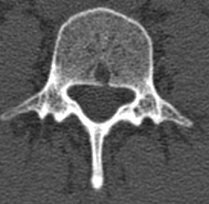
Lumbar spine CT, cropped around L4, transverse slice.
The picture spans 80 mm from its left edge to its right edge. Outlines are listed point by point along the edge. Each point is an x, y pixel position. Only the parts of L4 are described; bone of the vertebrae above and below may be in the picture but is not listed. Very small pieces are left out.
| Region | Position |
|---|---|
| vertebral body of L4 | outline (90, 6) (129, 13) (153, 37) (153, 69) (127, 90) (107, 85) (103, 64) (96, 64) (97, 87) (66, 84) (50, 67) (55, 27) |
| right pedicle of L4 | outline (50, 67) (62, 81) (72, 85) (68, 91) (72, 99) (40, 99) (39, 90) (46, 81) |
| left pedicle of L4 | outline (152, 69) (153, 83) (162, 96) (161, 104) (127, 104) (131, 102) (135, 97) (134, 94) (127, 87) (131, 86) |
| right transverse process of L4 | outline (39, 92) (40, 108) (38, 115) (34, 112) (25, 112) (7, 121) (1, 120) (0, 114) (25, 102) (26, 99) |
| left transverse process of L4 | outline (161, 98) (187, 118) (192, 119) (194, 127) (181, 127) (173, 121) (161, 122) |
| right lamina and pars region of L4 | outline (73, 98) (98, 122) (96, 153) (90, 154) (89, 140) (74, 115) (71, 115) (61, 126) (56, 126) (49, 115) (45, 121) (38, 118) (40, 99) |
| left lamina and pars region of L4 | outline (121, 104) (161, 104) (161, 121) (164, 121) (155, 129) (151, 120) (148, 118) (142, 127) (135, 130) (126, 121) (122, 121) (113, 128) (106, 139) (103, 153) (96, 153) (98, 122) (108, 118) |
| spinous process of L4 | outline (92, 153) (103, 153) (104, 156) (103, 171) (105, 181) (104, 188) (99, 193) (95, 193) (90, 188) (90, 154) |
Of L4, the slice shows the vertebral body, both pedicles, both transverse processes, both laminae with the pars regions and the spinous process. Widths on this slice: right pedicle about 9 mm, left pedicle about 8 mm. The interpedicular distance on this slice is about 25 mm.